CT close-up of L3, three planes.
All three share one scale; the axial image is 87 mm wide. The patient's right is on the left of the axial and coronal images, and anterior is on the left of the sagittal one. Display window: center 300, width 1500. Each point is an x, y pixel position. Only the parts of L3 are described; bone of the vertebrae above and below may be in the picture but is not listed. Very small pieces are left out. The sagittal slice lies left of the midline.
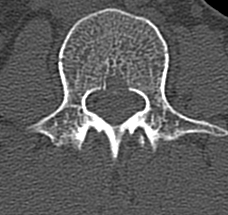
Image 1, axial, parts of L3: vertebral body of L3 at (110, 48); right pedicle of L3 at (72, 102); left pedicle of L3 at (155, 102); right transverse process of L3 at (43, 126); left transverse process of L3 at (187, 125); right superior articular process of L3 at (76, 145); left superior articular process of L3 at (155, 141); right lamina and pars region of L3 at (65, 126); left lamina and pars region of L3 at (164, 124); spinous process of L3 at (114, 144).
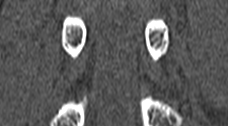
Image 2, coronal, parts of L3: right pedicle of L3 at (74, 30); left pedicle of L3 at (156, 32).
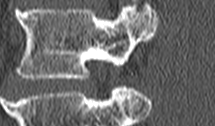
Image 3, sagittal, parts of L3: vertebral body of L3 at (58, 43); left pedicle of L3 at (102, 40); left superior articular process of L3 at (140, 23); left lamina and pars region of L3 at (123, 46).
Widths on image 1: right pedicle about 9 mm, left pedicle about 8 mm. On image 1 the pedicles lie about 22 mm apart. The bony canal measures about 12 mm from front to back in the midline.